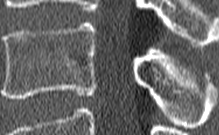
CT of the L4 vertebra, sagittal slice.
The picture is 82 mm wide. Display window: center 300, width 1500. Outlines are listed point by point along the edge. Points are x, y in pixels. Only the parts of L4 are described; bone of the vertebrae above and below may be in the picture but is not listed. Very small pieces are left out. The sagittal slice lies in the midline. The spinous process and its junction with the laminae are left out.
Parts of L4 on this slice: the vertebral body. Midline anteroposterior diameter of the bony canal: about 13 mm.
Vertebral body of L4: outline 87,20 98,31 94,96 51,90 25,101 1,98 2,37 8,31 70,29.